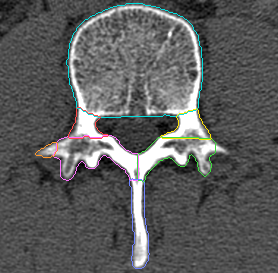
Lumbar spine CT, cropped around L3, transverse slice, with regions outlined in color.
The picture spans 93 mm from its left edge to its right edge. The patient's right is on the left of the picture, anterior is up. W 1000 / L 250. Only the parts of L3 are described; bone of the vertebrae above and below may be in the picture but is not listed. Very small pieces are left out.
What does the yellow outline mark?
The left pedicle of L3.
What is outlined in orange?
The right transverse process of L3.
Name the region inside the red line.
The right pedicle of L3.
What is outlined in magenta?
The right lamina and pars region of L3.
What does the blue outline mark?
The spinous process of L3.
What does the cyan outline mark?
The vertebral body of L3.
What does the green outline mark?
The left lamina and pars region of L3.